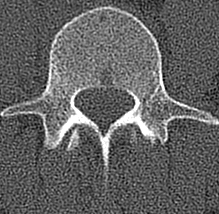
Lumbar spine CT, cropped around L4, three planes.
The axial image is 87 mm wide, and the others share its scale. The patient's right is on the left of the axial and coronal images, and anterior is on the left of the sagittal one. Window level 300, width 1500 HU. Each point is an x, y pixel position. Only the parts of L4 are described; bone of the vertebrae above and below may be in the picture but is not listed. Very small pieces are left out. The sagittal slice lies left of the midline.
Image 1, axial, parts of L4: vertebral body of L4 at (107, 47); right pedicle of L4 at (54, 95); left pedicle of L4 at (157, 96); right transverse process of L4 at (35, 106); left transverse process of L4 at (178, 110); right superior articular process of L4 at (53, 137); left superior articular process of L4 at (154, 136); right lamina and pars region of L4 at (65, 117); left lamina and pars region of L4 at (146, 119); spinous process of L4 at (105, 152).
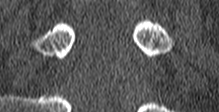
Image 2, coronal, parts of L4: right pedicle of L4 at (58, 41); left pedicle of L4 at (152, 39).
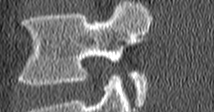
Image 3, sagittal, parts of L4: vertebral body of L4 at (59, 41); left pedicle of L4 at (97, 39); left superior articular process of L4 at (133, 20); left lamina and pars region of L4 at (116, 43); left inferior articular process of L4 at (140, 83).
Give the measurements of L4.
On image 1 the right pedicle is about 13 mm wide and the left pedicle about 14 mm. The interpedicular distance on image 1 is about 23 mm. Midline anteroposterior diameter of the bony canal: about 14 mm.